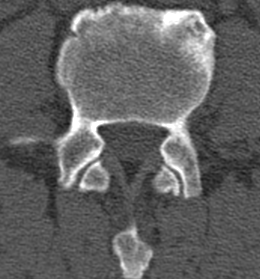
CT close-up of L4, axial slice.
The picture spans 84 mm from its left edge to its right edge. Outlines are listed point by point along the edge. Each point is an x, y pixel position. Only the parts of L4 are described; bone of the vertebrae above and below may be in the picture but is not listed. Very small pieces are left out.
Position of the vertebral body of L4: outline 117,2 200,10 214,29 214,79 187,122 106,124 71,110 55,79 58,50 78,13.
The right pedicle of L4 is at outline 72,109 105,122 107,125 101,126 99,131 101,137 64,135 69,127.
The left pedicle of L4 is at outline 173,122 187,122 191,140 180,142 165,140 167,132 161,126.
Position of the right transverse process of L4: outline 23,135 34,135 40,137 42,140 46,140 33,145 12,145 9,143 11,138.
Position of the right superior articular process of L4: outline 89,137 102,137 105,148 101,156 80,173 75,187 64,190 57,182 57,159 77,141.
Position of the left superior articular process of L4: outline 163,140 178,141 199,162 203,186 200,197 182,197 179,176 162,162 159,154 159,144.
Right lamina and pars region of L4: outline 62,135 89,137 78,141 57,159 55,145.
Position of the left lamina and pars region of L4: outline 192,139 196,143 197,159 199,162 179,142.
Of L4, the slice shows the vertebral body, both pedicles, the right transverse process, both superior articular processes and both laminae with the pars regions. The interpedicular distance on this slice is about 21 mm.